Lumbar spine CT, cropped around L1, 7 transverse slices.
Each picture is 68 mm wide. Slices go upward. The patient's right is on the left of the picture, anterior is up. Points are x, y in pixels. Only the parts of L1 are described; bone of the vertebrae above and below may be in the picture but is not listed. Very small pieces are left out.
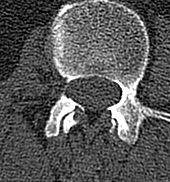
Image 1, axial, parts of L1: right inferior articular process of L1 at (69, 121).
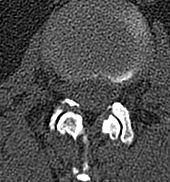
Image 2, axial, parts of L1: right lamina of L1 at (74, 128); left lamina of L1 at (104, 128); right inferior articular process of L1 at (66, 117); left inferior articular process of L1 at (113, 124); spinous process of L1 at (81, 174).
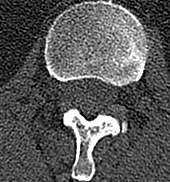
Image 3, axial, parts of L1: vertebral body of L1 at (100, 40); right lamina of L1 at (72, 118); left lamina of L1 at (103, 125); spinous process of L1 at (83, 169).
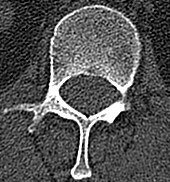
Image 4, axial, parts of L1: vertebral body of L1 at (95, 40); right pedicle of L1 at (54, 87); right lamina and pars region of L1 at (57, 105); left lamina of L1 at (109, 114); spinous process of L1 at (81, 169).
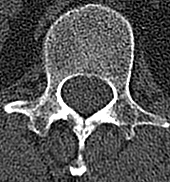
Image 5, axial, parts of L1: vertebral body of L1 at (94, 41); right pedicle of L1 at (53, 88); left pedicle of L1 at (120, 92); right transverse process of L1 at (22, 107); left transverse process of L1 at (144, 117); right superior articular process of L1 at (39, 129); right lamina and pars region of L1 at (46, 111); left lamina and pars region of L1 at (119, 112); spinous process of L1 at (78, 170).
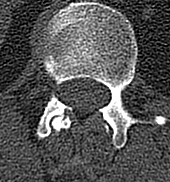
Image 6, axial, parts of L1: vertebral body of L1 at (86, 40); left pedicle of L1 at (117, 91); left transverse process of L1 at (158, 119); right superior articular process of L1 at (55, 107); left superior articular process of L1 at (114, 114).
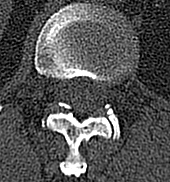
Image 7, axial, parts of L1: left superior articular process of L1 at (112, 117).
Widths on image 5: right pedicle about 7 mm, left pedicle about 7 mm. The interpedicular distance on image 5 is about 20 mm. The bony canal measures about 16 mm from front to back in the midline. The vertebral body measures about 37 mm across at its waist and 29 mm from front to back.